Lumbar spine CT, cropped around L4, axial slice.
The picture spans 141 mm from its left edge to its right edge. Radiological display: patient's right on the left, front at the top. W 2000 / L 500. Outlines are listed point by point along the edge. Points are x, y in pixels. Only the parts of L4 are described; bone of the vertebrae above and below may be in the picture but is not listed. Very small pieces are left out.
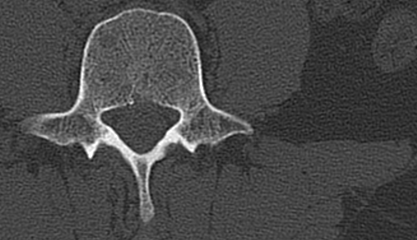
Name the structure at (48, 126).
The right transverse process of L4.
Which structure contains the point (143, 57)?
The vertebral body of L4.
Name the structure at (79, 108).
The right pedicle of L4.
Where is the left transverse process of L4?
Outline 222,110 250,122 253,134 231,135 218,144 218,112.
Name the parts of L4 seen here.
The vertebral body, both pedicles, both transverse processes, both laminae with the pars regions and the spinous process.